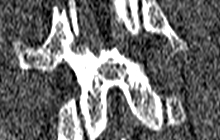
CT of the L2 vertebra, coronal slice.
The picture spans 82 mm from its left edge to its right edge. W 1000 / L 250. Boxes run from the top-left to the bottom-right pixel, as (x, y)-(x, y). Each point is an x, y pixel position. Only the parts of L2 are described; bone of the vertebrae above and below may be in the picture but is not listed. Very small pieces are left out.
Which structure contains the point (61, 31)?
The right superior articular process of L2.
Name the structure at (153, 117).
The left inferior articular process of L2.
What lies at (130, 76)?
The left lamina and pars region of L2.
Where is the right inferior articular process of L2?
Box (79, 101)-(105, 139).
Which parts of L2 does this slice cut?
The right transverse process, both superior articular processes, both laminae with the pars regions and both inferior articular processes.